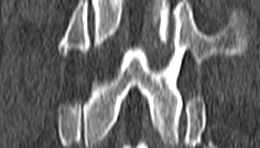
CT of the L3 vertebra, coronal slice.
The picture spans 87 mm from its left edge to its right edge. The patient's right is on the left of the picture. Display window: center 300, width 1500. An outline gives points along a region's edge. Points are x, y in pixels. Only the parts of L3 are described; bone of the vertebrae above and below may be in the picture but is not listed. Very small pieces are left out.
Of L3, the slice shows the left transverse process, both superior articular processes, both laminae with the pars regions and both inferior articular processes.
The left transverse process of L3 is at outline 236,11 247,20 250,43 246,52 240,56 211,56 207,35 219,31.
Right superior articular process of L3: outline 79,0 88,0 89,3 92,45 88,52 72,50 66,34 68,22.
Left superior articular process of L3: outline 180,0 188,0 192,5 195,23 188,41 172,44 173,9.
The right lamina and pars region of L3 is at outline 132,47 135,47 135,88 130,91 124,101 117,123 109,134 105,134 100,115 88,103 91,84 94,78 98,81 108,81 112,78 124,50.
Left lamina and pars region of L3: outline 194,23 207,35 211,57 202,65 196,65 188,52 185,55 178,80 183,99 173,101 168,106 157,131 151,124 148,104 135,87 135,47 143,47 152,67 159,71 169,61 172,44 187,41.
The right inferior articular process of L3 is at outline 86,101 100,114 106,135 101,144 93,147 87,147 84,143 82,108.
Position of the left inferior articular process of L3: outline 183,99 184,110 180,124 179,143 177,146 167,146 160,140 158,129 168,105 172,101.